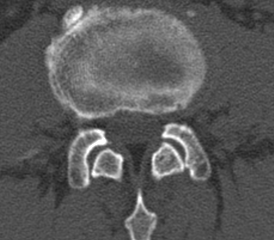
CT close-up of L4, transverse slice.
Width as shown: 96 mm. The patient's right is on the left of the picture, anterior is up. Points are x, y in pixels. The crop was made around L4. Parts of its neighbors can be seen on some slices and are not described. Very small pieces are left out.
Vertebral body of L4: (133, 59).
The right superior articular process of L4 is at (87, 139).
Position of the left superior articular process of L4: (196, 160).
The slice cuts L4 through the vertebral body and both superior articular processes.